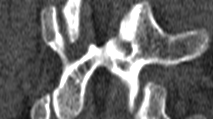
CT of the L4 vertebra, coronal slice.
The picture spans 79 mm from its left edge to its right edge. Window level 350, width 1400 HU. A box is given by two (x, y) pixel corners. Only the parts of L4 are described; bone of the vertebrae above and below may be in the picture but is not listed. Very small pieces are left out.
The slice cuts L4 through the left transverse process, both superior articular processes, both laminae with the pars regions and both inferior articular processes.
Left transverse process of L4: box (166, 29)-(211, 64).
The right superior articular process of L4 is at box (40, 4)-(64, 45).
The left superior articular process of L4 is at box (120, 0)-(160, 39).
Position of the right lamina and pars region of L4: box (50, 43)-(102, 110).
Position of the left lamina and pars region of L4: box (102, 28)-(176, 93).
The right inferior articular process of L4 is at box (51, 88)-(81, 118).
Position of the left inferior articular process of L4: box (126, 85)-(141, 113).